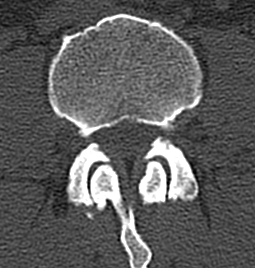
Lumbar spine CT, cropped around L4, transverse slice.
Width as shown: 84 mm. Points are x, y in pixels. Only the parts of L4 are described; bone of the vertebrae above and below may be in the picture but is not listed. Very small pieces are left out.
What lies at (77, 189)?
The right superior articular process of L4.
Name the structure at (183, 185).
The left superior articular process of L4.
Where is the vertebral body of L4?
(123, 67).